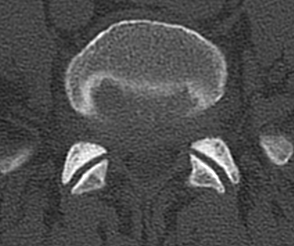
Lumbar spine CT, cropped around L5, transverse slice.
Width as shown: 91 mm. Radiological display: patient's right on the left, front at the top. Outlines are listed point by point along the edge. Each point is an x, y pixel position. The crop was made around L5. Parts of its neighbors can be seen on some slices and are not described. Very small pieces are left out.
{"vertebral body of L5": "outline 134,18 184,24 213,41 229,63 223,98 181,118 184,96 140,100 107,81 97,98 106,121 80,116 63,92 67,64 98,32", "left lamina of L5": "outline 191,173 206,187 195,188 186,185 186,179", "right inferior articular process of L5": "outline 103,158 109,160 109,167 99,187 84,195 71,195 71,187 79,176", "left inferior articular process of L5": "outline 189,153 198,155 216,171 226,188 224,194 206,187 194,176"}
Parts of L5 on this slice: the vertebral body, the left lamina and both inferior articular processes.